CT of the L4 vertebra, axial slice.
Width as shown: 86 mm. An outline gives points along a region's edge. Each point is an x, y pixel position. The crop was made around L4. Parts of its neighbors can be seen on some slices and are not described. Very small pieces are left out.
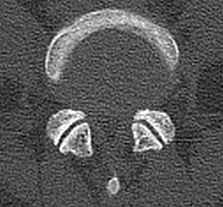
Of L4, the slice shows the vertebral body, both laminae, both inferior articular processes and the spinous process.
The vertebral body of L4 is at outline 103,8 129,8 167,28 180,50 175,69 167,68 153,45 141,35 112,28 83,40 72,52 61,81 49,81 44,70 45,50 54,34 74,17.
Position of the right lamina of L4: outline 91,128 93,157 80,159 69,153 86,138.
The left lamina of L4 is at outline 134,137 146,151 144,153 134,153 132,151.
Right inferior articular process of L4: outline 82,121 87,121 90,124 90,131 86,139 70,153 61,153 58,150 61,140 74,125.
The left inferior articular process of L4 is at outline 135,120 148,125 162,141 164,146 162,150 159,152 145,150 137,142 132,134 132,123.
The spinous process of L4 is at outline 114,172 118,173 122,187 118,194 110,196 105,189 105,184.